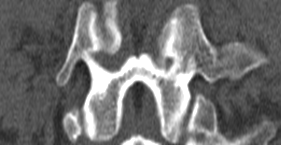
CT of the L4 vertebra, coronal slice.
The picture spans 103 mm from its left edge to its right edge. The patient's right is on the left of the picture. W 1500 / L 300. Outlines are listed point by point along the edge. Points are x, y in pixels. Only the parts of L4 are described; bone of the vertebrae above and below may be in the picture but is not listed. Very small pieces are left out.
{"left transverse process of L4": "outline (233, 42) (256, 46) (257, 50) (268, 62) (261, 67) (255, 67) (248, 75) (244, 75) (237, 80) (230, 80) (227, 77) (224, 79) (220, 53) (217, 46) (224, 46)", "right superior articular process of L4": "outline (84, 0) (99, 8) (108, 48) (79, 49) (73, 42) (72, 21)", "left superior articular process of L4": "outline (185, 2) (198, 5) (205, 32) (203, 42) (192, 51) (162, 51) (161, 38) (169, 13)", "right lamina and pars region of L4": "outline (72, 35) (74, 41) (80, 48) (108, 48) (101, 52) (99, 60) (109, 70) (116, 70) (128, 53) (139, 53) (139, 81) (130, 89) (124, 101) (124, 116) (118, 132) (113, 123) (102, 118) (86, 98) (89, 86) (88, 71) (81, 61) (76, 66) (71, 81) (54, 81) (71, 43)", "left lamina and pars region of L4": "outline (204, 34) (220, 52) (224, 80) (205, 81) (198, 74) (190, 84) (192, 95) (158, 124) (153, 96) (139, 81) (139, 53) (149, 53) (157, 61) (161, 48) (191, 51) (201, 44)", "right inferior articular process of L4": "outline (86, 98) (91, 106) (103, 118) (113, 122) (117, 129) (116, 138) (108, 143) (95, 143) (83, 136) (81, 109)", "left inferior articular process of L4": "outline (192, 95) (189, 115) (183, 124) (180, 143) (167, 143) (159, 133) (162, 117) (177, 106) (182, 105) (185, 99)"}
Parts of L4 on this slice: the left transverse process, both superior articular processes, both laminae with the pars regions and both inferior articular processes.